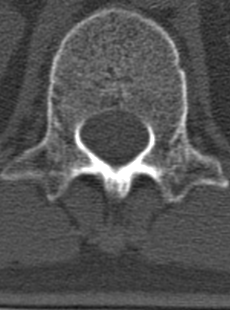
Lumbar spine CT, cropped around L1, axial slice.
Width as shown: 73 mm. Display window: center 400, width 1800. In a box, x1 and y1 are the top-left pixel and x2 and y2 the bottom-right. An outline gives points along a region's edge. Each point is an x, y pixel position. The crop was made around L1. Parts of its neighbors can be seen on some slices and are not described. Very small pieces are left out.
- Parts of L1 on this slice: the vertebral body, both pedicles, both transverse processes, both superior articular processes, both laminae with the pars regions and the spinous process.
- On this slice the pedicles lie about 21 mm apart.
Position of the vertebral body of L1: box x1=46 y1=7 x2=189 y2=131.
Position of the right pedicle of L1: box x1=41 y1=122 x2=82 y2=142.
The left pedicle of L1 is at box x1=146 y1=127 x2=189 y2=145.
The right transverse process of L1 is at box x1=0 y1=144 x2=40 y2=180.
Left transverse process of L1: box x1=191 y1=147 x2=229 y2=189.
Position of the right superior articular process of L1: outline 72,167 79,167 82,174 72,181 60,199 49,202 46,199 46,191 67,183 68,172.
The left superior articular process of L1 is at box x1=158 y1=181 x2=185 y2=205.
Position of the right lamina and pars region of L1: box x1=36 y1=141 x2=114 y2=192.
Position of the left lamina and pars region of L1: box x1=113 y1=141 x2=197 y2=195.
Spinous process of L1: box x1=104 y1=184 x2=131 y2=199.